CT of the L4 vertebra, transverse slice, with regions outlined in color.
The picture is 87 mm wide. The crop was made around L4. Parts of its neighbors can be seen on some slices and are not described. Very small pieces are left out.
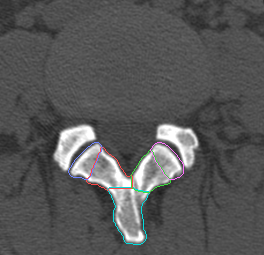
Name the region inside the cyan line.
The spinous process of L4.
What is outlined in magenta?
The left inferior articular process of L4.
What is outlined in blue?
The right inferior articular process of L4.
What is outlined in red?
The right lamina of L4.
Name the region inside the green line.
The left lamina of L4.